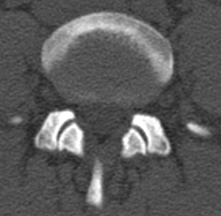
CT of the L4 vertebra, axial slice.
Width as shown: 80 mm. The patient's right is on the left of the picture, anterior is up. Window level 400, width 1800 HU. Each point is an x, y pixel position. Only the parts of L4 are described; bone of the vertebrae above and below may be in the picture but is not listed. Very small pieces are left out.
Findings: Of L4, the slice shows the vertebral body, both laminae, both inferior articular processes and the spinous process.
Vertebral body of L4: (151, 42).
The right lamina of L4 is at (79, 147).
Left lamina of L4: (125, 153).
Position of the right inferior articular process of L4: (67, 138).
Left inferior articular process of L4: (134, 141).
Position of the spinous process of L4: (95, 197).